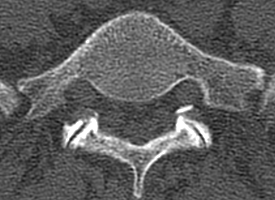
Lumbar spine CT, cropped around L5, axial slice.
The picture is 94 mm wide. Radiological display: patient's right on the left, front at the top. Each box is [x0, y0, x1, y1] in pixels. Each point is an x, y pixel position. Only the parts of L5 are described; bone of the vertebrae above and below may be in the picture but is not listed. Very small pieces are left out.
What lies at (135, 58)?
The vertebral body of L5.
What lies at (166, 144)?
The left lamina and pars region of L5.
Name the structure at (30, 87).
The right transverse process of L5.
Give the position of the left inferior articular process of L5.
Box [179, 120, 205, 151].
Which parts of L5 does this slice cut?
The vertebral body, both pedicles, both transverse processes, both laminae with the pars regions, both inferior articular processes and the spinous process.